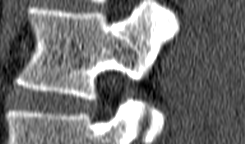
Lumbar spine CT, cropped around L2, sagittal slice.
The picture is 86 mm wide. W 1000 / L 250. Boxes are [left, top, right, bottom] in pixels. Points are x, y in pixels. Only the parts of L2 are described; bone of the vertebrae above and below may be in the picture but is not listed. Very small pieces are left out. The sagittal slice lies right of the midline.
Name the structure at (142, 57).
The right lamina and pars region of L2.
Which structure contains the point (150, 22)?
The right superior articular process of L2.
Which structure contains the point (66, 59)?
The vertebral body of L2.
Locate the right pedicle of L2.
Box [101, 20, 129, 74].
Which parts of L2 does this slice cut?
The vertebral body, the right pedicle, the right superior articular process, the right lamina and pars region and the right inferior articular process.